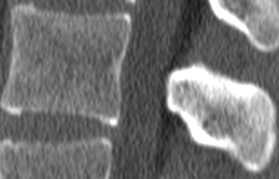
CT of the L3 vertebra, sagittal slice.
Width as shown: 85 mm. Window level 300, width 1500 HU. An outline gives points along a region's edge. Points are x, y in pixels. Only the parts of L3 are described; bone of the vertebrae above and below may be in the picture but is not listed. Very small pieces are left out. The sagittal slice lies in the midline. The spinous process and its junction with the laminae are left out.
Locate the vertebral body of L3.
Outline (20, 2) (50, 12) (133, 15) (116, 129) (70, 111) (1, 110) (10, 10).
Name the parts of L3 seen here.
The vertebral body.
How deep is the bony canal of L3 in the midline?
Midline anteroposterior diameter of the bony canal: about 14 mm.